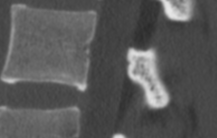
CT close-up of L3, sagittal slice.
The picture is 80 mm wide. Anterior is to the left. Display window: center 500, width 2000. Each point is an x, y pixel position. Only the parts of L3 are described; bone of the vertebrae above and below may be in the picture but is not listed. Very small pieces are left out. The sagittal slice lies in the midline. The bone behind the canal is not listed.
Position of the vertebral body of L3: (44, 46).
Findings: The slice cuts L3 through the vertebral body. The body is about 30 mm high at the front, 27 mm centrally and 30 mm at the back.